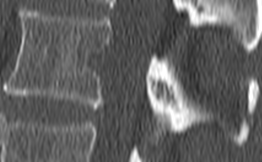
CT close-up of L2, sagittal slice.
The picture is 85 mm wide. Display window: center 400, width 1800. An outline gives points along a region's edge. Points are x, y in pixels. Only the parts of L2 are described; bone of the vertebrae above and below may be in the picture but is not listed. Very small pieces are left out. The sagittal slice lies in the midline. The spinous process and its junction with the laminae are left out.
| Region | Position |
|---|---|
| vertebral body of L2 | outline (108, 0) (115, 0) (115, 9) (111, 13) (113, 39) (101, 73) (103, 108) (89, 109) (78, 100) (48, 100) (41, 95) (5, 95) (2, 82) (15, 64) (20, 45) (21, 7) (45, 16) (102, 16) (109, 12) |
The slice cuts L2 through the vertebral body.